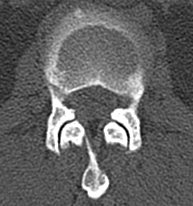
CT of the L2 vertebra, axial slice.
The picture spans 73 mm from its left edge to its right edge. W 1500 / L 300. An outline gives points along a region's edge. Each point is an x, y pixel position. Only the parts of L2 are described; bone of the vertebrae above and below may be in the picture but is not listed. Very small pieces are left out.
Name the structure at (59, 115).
The right superior articular process of L2.
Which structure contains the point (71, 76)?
The vertebral body of L2.
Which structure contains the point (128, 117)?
The left superior articular process of L2.
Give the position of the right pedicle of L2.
Outline 50,88 65,95 63,105 52,105.